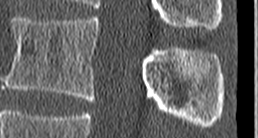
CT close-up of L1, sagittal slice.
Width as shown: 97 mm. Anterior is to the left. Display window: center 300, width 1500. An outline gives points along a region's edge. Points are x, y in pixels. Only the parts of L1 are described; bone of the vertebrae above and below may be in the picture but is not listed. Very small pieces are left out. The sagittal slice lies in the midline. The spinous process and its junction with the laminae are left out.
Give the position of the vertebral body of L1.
Outline 15,16 38,23 99,17 96,101 50,91 2,91 16,49 10,22.
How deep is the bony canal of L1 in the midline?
Midline anteroposterior diameter of the bony canal: about 18 mm.